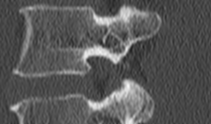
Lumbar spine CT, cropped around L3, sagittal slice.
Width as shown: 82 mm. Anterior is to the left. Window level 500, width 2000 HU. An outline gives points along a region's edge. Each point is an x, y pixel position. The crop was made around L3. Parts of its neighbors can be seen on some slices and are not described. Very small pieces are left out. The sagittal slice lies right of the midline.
- The slice cuts L3 through the vertebral body, the right pedicle, the right superior articular process and the right lamina and pars region.
Position of the vertebral body of L3: outline 32,4 92,7 98,14 88,74 34,79 12,74 25,34 19,10.
Position of the right pedicle of L3: outline 98,15 112,17 110,59 91,55 91,35.
Right superior articular process of L3: outline 123,5 132,5 141,9 148,8 158,12 162,18 162,26 158,33 147,41 137,41 132,35 129,35 122,28 119,10.
The right lamina and pars region of L3 is at outline 119,12 122,27 130,35 133,35 137,43 131,48 122,62 113,64 110,61 111,23 113,15.